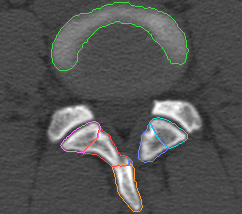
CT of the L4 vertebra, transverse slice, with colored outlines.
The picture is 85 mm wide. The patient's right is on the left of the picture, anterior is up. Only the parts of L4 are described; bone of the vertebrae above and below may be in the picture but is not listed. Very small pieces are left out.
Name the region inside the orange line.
The spinous process of L4.
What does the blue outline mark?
The left lamina of L4.
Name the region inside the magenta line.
The right inferior articular process of L4.
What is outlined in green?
The vertebral body of L4.
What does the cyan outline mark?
The left inferior articular process of L4.
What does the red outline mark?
The right lamina of L4.